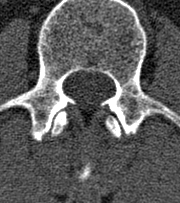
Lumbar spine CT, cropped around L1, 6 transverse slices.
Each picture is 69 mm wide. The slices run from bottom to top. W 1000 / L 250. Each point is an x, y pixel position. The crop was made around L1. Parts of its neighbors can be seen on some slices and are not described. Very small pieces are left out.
Image 1, axial, parts of L1: right inferior articular process of L1 at (59, 124); left inferior articular process of L1 at (112, 125); spinous process of L1 at (86, 171).
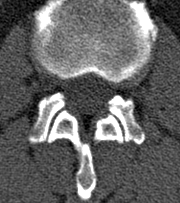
Image 2, axial, parts of L1: right lamina of L1 at (71, 133); left lamina of L1 at (101, 134); right inferior articular process of L1 at (58, 128); left inferior articular process of L1 at (113, 126); spinous process of L1 at (86, 178).
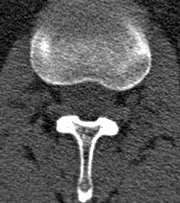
Image 3, axial, parts of L1: vertebral body of L1 at (123, 62); right lamina of L1 at (72, 124); left lamina of L1 at (102, 126); spinous process of L1 at (84, 189).
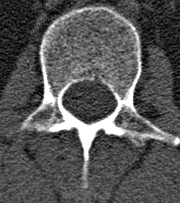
Image 4, axial, parts of L1: vertebral body of L1 at (97, 44); right pedicle of L1 at (52, 98); left pedicle of L1 at (125, 102); left transverse process of L1 at (157, 133); right lamina and pars region of L1 at (50, 120); left lamina and pars region of L1 at (119, 123); spinous process of L1 at (86, 147).
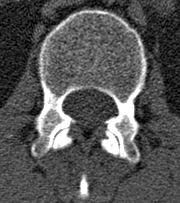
Image 5, axial, parts of L1: vertebral body of L1 at (98, 49); right pedicle of L1 at (50, 101); left pedicle of L1 at (127, 105); right superior articular process of L1 at (49, 129); left superior articular process of L1 at (119, 125); right lamina and pars region of L1 at (45, 114); left lamina and pars region of L1 at (130, 116).
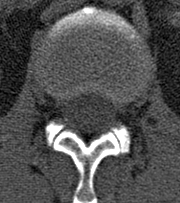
Image 6, axial, parts of L1: vertebral body of L1 at (88, 16); right superior articular process of L1 at (52, 129); left superior articular process of L1 at (121, 132).
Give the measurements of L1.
Summary: On image 4 the right pedicle is about 8 mm wide and the left pedicle about 7 mm. On image 4 the pedicles lie about 20 mm apart. The bony canal measures about 15 mm from front to back in the midline. The vertebral body measures about 39 mm across at its waist and 29 mm from front to back.